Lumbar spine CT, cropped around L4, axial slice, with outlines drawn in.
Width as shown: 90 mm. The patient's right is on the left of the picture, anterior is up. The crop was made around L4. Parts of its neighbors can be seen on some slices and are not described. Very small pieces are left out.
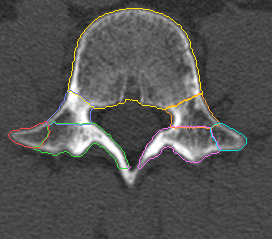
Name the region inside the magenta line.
The left lamina and pars region of L4.
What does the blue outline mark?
The right pedicle of L4.
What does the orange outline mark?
The left pedicle of L4.
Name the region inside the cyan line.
The left transverse process of L4.
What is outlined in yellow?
The vertebral body of L4.
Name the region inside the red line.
The right transverse process of L4.
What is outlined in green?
The right lamina and pars region of L4.